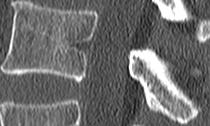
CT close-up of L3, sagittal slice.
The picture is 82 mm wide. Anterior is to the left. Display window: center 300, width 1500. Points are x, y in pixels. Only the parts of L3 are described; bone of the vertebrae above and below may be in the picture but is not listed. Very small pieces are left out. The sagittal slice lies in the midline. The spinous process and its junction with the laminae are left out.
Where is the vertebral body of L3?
(44, 41).